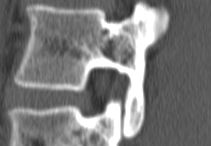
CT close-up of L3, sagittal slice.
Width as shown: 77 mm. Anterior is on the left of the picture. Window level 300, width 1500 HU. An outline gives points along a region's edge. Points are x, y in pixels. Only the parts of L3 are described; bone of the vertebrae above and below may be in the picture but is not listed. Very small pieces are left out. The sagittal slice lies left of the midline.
Of L3, the slice shows the vertebral body, the left pedicle, the left superior articular process, the left lamina and pars region and the left inferior articular process.
Vertebral body of L3: outline 27,2 107,10 85,94 12,85 28,35.
Left pedicle of L3: outline 106,21 115,21 116,24 113,67 110,69 94,68 97,44.
Position of the left superior articular process of L3: outline 137,2 156,8 159,18 160,38 145,51 128,46 125,40 124,21.
Position of the left lamina and pars region of L3: outline 117,21 124,21 125,39 129,46 148,50 144,98 125,98 129,80 112,68.
Position of the left inferior articular process of L3: outline 145,97 146,114 142,131 133,139 124,139 123,102 125,98.